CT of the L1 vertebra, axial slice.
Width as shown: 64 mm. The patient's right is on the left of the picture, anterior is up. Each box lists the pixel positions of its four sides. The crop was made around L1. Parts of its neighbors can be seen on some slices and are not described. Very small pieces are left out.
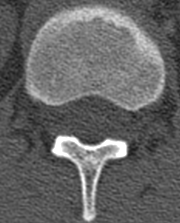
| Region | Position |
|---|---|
| vertebral body of L1 | box left=24, top=4, right=168, bottom=111 |
| right lamina of L1 | box left=51, top=134, right=91, bottom=165 |
| left lamina of L1 | box left=89, top=137, right=129, bottom=166 |
| spinous process of L1 | box left=75, top=164, right=103, bottom=222 |
Of L1, the slice shows the vertebral body, both laminae and the spinous process.